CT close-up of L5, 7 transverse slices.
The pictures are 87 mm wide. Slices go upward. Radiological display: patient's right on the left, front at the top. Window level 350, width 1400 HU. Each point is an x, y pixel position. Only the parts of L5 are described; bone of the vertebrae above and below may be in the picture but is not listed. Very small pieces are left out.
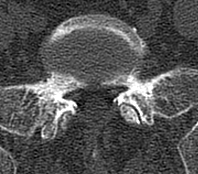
Image 1, axial, parts of L5: vertebral body of L5 at (62, 33); right inferior articular process of L5 at (66, 120); left inferior articular process of L5 at (128, 113).
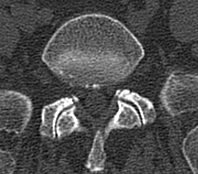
Image 2, axial, parts of L5: vertebral body of L5 at (91, 43); right lamina of L5 at (76, 127); left lamina of L5 at (117, 121); right inferior articular process of L5 at (63, 126); left inferior articular process of L5 at (130, 115); spinous process of L5 at (96, 159).
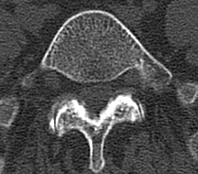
Image 3, axial, parts of L5: vertebral body of L5 at (91, 46); right pedicle of L5 at (41, 68); left pedicle of L5 at (150, 73); right transverse process of L5 at (28, 81); left transverse process of L5 at (167, 77); right lamina and pars region of L5 at (81, 120); left lamina and pars region of L5 at (116, 111); right inferior articular process of L5 at (62, 121); left inferior articular process of L5 at (134, 116); spinous process of L5 at (96, 161).
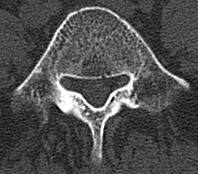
Image 4, axial, parts of L5: vertebral body of L5 at (94, 42); right pedicle of L5 at (43, 78); left pedicle of L5 at (150, 76); right transverse process of L5 at (23, 96); left transverse process of L5 at (172, 85); right lamina and pars region of L5 at (70, 102); left lamina and pars region of L5 at (152, 99); spinous process of L5 at (97, 132).
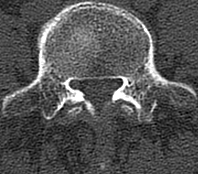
Image 5, axial, parts of L5: vertebral body of L5 at (89, 39); right pedicle of L5 at (42, 81); left pedicle of L5 at (151, 78); right transverse process of L5 at (25, 99); left transverse process of L5 at (175, 92); right superior articular process of L5 at (53, 106); left superior articular process of L5 at (142, 104); right lamina and pars region of L5 at (45, 94); left lamina and pars region of L5 at (152, 92).
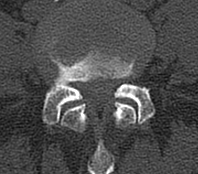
Image 6, axial, parts of L5: vertebral body of L5 at (91, 61); right pedicle of L5 at (60, 81); right transverse process of L5 at (24, 99); left transverse process of L5 at (183, 94); right superior articular process of L5 at (57, 95); left superior articular process of L5 at (141, 95).
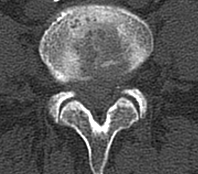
Image 7, axial, parts of L5: right superior articular process of L5 at (53, 102); left superior articular process of L5 at (141, 100).
Midline anteroposterior diameter of the bony canal: about 12 mm. The vertebral body measures about 51 mm across at its waist and 32 mm from front to back.